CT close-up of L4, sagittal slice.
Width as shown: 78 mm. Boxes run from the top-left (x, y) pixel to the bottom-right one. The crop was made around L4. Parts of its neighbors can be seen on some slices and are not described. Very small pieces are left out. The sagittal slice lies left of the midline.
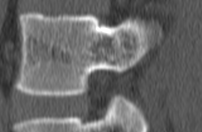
Parts of L4 on this slice: the vertebral body, the left pedicle, the left superior articular process and the left lamina and pars region.
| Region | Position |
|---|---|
| vertebral body of L4 | box (14, 12) to (101, 98) |
| left pedicle of L4 | box (92, 24) to (115, 72) |
| left superior articular process of L4 | box (120, 17) to (163, 51) |
| left lamina and pars region of L4 | box (113, 25) to (148, 72) |